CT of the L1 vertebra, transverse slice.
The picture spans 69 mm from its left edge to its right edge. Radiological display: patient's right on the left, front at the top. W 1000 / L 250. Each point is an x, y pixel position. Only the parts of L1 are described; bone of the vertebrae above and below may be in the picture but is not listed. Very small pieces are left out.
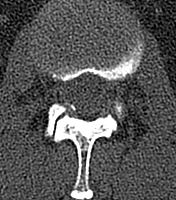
Position of the vertebral body of L1: (129, 63).
Right lamina of L1: (72, 128).
The left lamina of L1 is at (104, 126).
The right inferior articular process of L1 is at (58, 125).
The spinous process of L1 is at (81, 191).
Parts of L1 on this slice: the vertebral body, both laminae, the right inferior articular process and the spinous process.